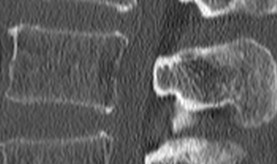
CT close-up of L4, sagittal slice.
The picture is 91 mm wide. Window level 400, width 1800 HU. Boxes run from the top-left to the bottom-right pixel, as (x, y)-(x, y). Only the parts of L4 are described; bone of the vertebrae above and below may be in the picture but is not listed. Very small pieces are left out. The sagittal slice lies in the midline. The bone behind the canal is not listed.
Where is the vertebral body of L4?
Box (0, 24)-(130, 114).
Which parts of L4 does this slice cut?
The vertebral body.
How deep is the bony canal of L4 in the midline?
Midline anteroposterior diameter of the bony canal: about 10 mm.